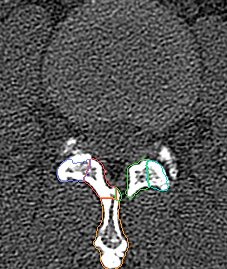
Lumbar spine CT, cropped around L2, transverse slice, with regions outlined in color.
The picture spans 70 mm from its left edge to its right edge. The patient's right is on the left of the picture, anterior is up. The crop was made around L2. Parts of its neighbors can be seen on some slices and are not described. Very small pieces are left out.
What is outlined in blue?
The right inferior articular process of L2.
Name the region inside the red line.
The right lamina of L2.
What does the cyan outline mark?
The left inferior articular process of L2.
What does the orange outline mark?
The spinous process of L2.
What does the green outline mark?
The left lamina of L2.